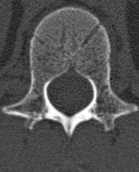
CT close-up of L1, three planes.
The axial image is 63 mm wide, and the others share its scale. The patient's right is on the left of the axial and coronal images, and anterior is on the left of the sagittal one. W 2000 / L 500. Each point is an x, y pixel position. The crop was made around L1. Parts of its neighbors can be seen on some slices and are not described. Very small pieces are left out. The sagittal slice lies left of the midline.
Image 1, axial, parts of L1: vertebral body of L1 at (70, 39); right pedicle of L1 at (34, 87); left pedicle of L1 at (105, 86); right transverse process of L1 at (13, 109); left transverse process of L1 at (126, 108); right lamina and pars region of L1 at (34, 107); left lamina and pars region of L1 at (104, 107); spinous process of L1 at (69, 130).
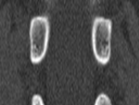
Image 2, coronal, parts of L1: right pedicle of L1 at (39, 29); left pedicle of L1 at (101, 31).
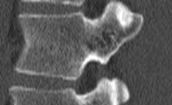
Image 3, sagittal, parts of L1: vertebral body of L1 at (52, 44); left pedicle of L1 at (86, 48); left superior articular process of L1 at (117, 19); left lamina and pars region of L1 at (103, 48).
On image 1 the right pedicle is about 8 mm wide and the left pedicle about 9 mm. On image 1 the pedicles lie about 19 mm apart. The bony canal measures about 19 mm from front to back in the midline.